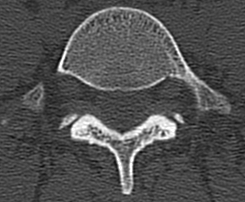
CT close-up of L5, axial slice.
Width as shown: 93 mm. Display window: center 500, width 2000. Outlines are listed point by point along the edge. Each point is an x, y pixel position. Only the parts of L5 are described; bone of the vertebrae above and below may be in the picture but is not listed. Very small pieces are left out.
The slice cuts L5 through the vertebral body, the left pedicle, both transverse processes, both laminae with the pars regions and the spinous process.
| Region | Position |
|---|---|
| vertebral body of L5 | outline 116,4 161,19 190,66 153,88 111,93 88,88 56,66 75,26 |
| left pedicle of L5 | outline 188,66 203,82 199,92 200,93 199,101 194,90 185,81 176,76 173,76 |
| right transverse process of L5 | outline 38,82 43,84 43,98 30,107 25,106 22,100 23,95 |
| left transverse process of L5 | outline 202,83 226,94 232,101 232,112 203,110 199,104 |
| right lamina and pars region of L5 | outline 87,113 96,115 110,128 124,132 124,155 112,155 93,144 71,140 70,134 |
| left lamina and pars region of L5 | outline 152,113 166,118 176,131 176,138 152,143 137,155 124,155 124,132 |
| spinous process of L5 | outline 112,155 137,155 134,164 136,186 133,193 124,194 120,191 118,168 |